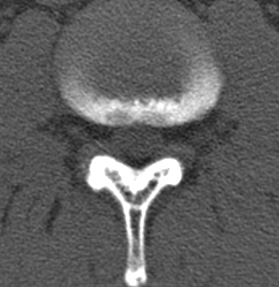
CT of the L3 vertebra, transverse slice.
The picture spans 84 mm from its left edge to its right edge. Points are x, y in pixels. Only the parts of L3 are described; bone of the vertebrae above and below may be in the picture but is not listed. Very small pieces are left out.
Of L3, the slice shows the vertebral body, both laminae and the spinous process.
Vertebral body of L3: (201, 88).
Position of the right lamina of L3: (103, 172).
Position of the left lamina of L3: (168, 171).
The spinous process of L3 is at (134, 211).